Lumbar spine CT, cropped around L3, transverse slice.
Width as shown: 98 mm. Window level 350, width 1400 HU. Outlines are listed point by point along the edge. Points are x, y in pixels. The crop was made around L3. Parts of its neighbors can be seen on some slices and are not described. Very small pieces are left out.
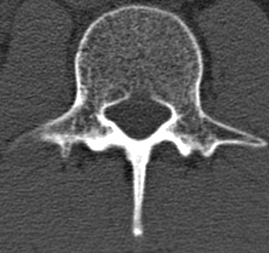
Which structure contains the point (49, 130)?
The right transverse process of L3.
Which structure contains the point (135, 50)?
The vertebral body of L3.
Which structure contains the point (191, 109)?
The left pedicle of L3.
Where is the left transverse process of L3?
Outline 215,121 255,134 263,138 268,144 266,148 259,149 241,145 220,146 212,125.
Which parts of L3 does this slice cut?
The vertebral body, both pedicles, both transverse processes, both laminae with the pars regions and the spinous process.
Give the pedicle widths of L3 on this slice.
On this slice the right pedicle is about 12 mm wide and the left pedicle about 12 mm.